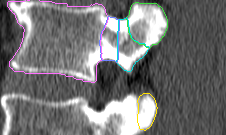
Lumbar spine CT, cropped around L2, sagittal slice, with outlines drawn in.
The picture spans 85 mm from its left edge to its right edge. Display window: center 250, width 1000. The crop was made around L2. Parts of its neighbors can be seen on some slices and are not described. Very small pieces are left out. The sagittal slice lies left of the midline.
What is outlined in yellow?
The left inferior articular process of L2.
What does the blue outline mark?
The left pedicle of L2.
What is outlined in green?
The left superior articular process of L2.
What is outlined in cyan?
The left lamina and pars region of L2.
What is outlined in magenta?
The vertebral body of L2.